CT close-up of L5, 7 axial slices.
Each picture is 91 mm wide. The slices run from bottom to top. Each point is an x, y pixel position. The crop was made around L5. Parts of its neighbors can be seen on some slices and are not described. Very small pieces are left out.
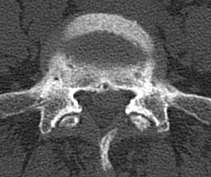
Image 1, axial, parts of L5: vertebral body of L5 at (116, 24); right inferior articular process of L5 at (68, 122); left inferior articular process of L5 at (141, 123).
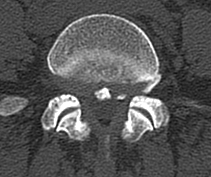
Image 2, axial, parts of L5: vertebral body of L5 at (95, 47); right lamina of L5 at (80, 131); left lamina of L5 at (131, 133); right inferior articular process of L5 at (68, 121); left inferior articular process of L5 at (143, 123); spinous process of L5 at (106, 147).
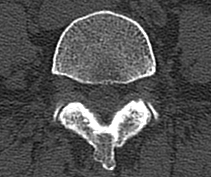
Image 3, axial, parts of L5: vertebral body of L5 at (104, 47); right lamina of L5 at (82, 120); left lamina of L5 at (128, 121); right inferior articular process of L5 at (64, 116); left inferior articular process of L5 at (147, 115); spinous process of L5 at (105, 147).
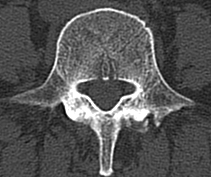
Image 4, axial, parts of L5: vertebral body of L5 at (109, 42); right pedicle of L5 at (57, 83); left pedicle of L5 at (154, 85); right transverse process of L5 at (36, 96); left transverse process of L5 at (177, 100); right lamina and pars region of L5 at (79, 107); left lamina and pars region of L5 at (126, 110); spinous process of L5 at (106, 136).
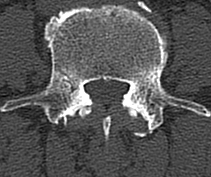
Image 5, axial, parts of L5: vertebral body of L5 at (108, 41); right pedicle of L5 at (57, 85); left pedicle of L5 at (153, 87); right transverse process of L5 at (40, 99); left transverse process of L5 at (175, 101); right superior articular process of L5 at (68, 109); left superior articular process of L5 at (152, 120); right lamina and pars region of L5 at (54, 101); left lamina and pars region of L5 at (155, 104); spinous process of L5 at (106, 125).
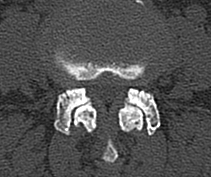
Image 6, axial, parts of L5: vertebral body of L5 at (81, 71); right superior articular process of L5 at (68, 101); left superior articular process of L5 at (142, 100).
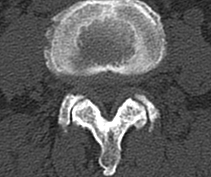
Image 7, axial, parts of L5: right superior articular process of L5 at (68, 101); left superior articular process of L5 at (153, 112).
Summary: The vertebral body measures about 47 mm across at its waist and 31 mm from front to back.